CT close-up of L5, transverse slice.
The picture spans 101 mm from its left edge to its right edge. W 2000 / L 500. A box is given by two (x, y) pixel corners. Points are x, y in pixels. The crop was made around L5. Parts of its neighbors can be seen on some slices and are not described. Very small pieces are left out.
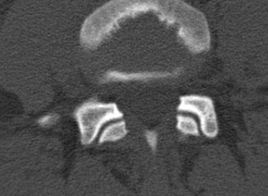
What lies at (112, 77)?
The vertebral body of L5.
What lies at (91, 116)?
The right superior articular process of L5.
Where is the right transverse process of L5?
Box (38, 113)-(59, 129).